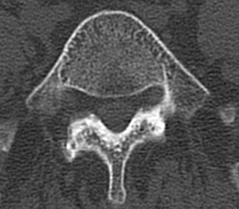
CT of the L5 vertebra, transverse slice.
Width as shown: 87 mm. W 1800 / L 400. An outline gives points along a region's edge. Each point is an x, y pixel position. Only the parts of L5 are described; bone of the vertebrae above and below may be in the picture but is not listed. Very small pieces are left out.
Findings: The slice cuts L5 through the vertebral body, both pedicles, both transverse processes, both laminae with the pars regions and the spinous process.
Position of the vertebral body of L5: outline (105, 9) (134, 13) (186, 71) (166, 88) (119, 99) (64, 89) (48, 72) (77, 26).
Right pedicle of L5: outline (48, 74) (66, 88) (60, 97) (60, 106) (57, 108) (40, 108) (42, 96) (36, 87).
Left pedicle of L5: outline (185, 69) (198, 80) (195, 91) (195, 105) (159, 105) (164, 98) (163, 90) (160, 86) (165, 87) (170, 84).
The right transverse process of L5 is at outline (37, 88) (42, 95) (40, 108) (30, 111) (25, 102) (30, 92).
Left transverse process of L5: outline (198, 80) (203, 82) (212, 95) (211, 100) (202, 107) (195, 105) (195, 90).
Right lamina and pars region of L5: outline (88, 112) (117, 131) (116, 159) (104, 160) (91, 151) (84, 152) (75, 159) (64, 156) (71, 119).
Position of the left lamina and pars region of L5: outline (161, 104) (199, 107) (186, 120) (170, 120) (163, 139) (140, 144) (127, 158) (117, 158) (117, 131) (127, 126) (137, 111).
The spinous process of L5 is at outline (128, 157) (124, 170) (126, 202) (119, 208) (112, 208) (108, 203) (108, 172) (104, 161).